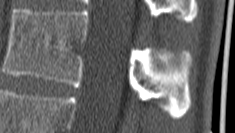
Lumbar spine CT, cropped around L2, sagittal slice.
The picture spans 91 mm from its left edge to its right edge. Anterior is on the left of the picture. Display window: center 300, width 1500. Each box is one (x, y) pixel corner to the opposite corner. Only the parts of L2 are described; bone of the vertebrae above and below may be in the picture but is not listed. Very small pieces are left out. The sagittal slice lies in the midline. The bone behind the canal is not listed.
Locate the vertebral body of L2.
Box (1, 0) to (91, 90).
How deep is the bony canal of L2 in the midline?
Midline anteroposterior diameter of the bony canal: about 17 mm.